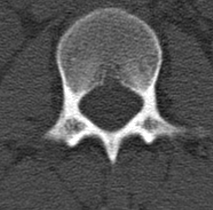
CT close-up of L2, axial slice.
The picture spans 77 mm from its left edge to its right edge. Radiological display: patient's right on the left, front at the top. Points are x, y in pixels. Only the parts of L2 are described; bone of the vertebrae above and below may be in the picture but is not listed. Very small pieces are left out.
The slice cuts L2 through the vertebral body, both pedicles, the left transverse process, both laminae with the pars regions and the spinous process.
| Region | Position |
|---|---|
| vertebral body of L2 | (108, 45) |
| right pedicle of L2 | (71, 102) |
| left pedicle of L2 | (149, 99) |
| left transverse process of L2 | (201, 132) |
| right lamina and pars region of L2 | (71, 130) |
| left lamina and pars region of L2 | (148, 126) |
| spinous process of L2 | (113, 156) |